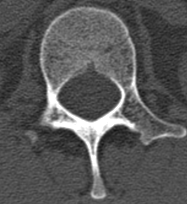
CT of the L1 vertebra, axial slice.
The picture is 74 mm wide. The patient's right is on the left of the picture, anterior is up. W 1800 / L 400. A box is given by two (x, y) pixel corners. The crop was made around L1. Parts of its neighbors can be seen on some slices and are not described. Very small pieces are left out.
Findings: Of L1, the slice shows the vertebral body, both pedicles, the left transverse process, both laminae with the pars regions and the spinous process. Widths on this slice: right pedicle about 5 mm, left pedicle about 7 mm. The interpedicular distance on this slice is about 24 mm.
The vertebral body of L1 is at box (39, 6)-(137, 90).
Right pedicle of L1: box (45, 87)-(65, 109).
Left pedicle of L1: box (116, 80)-(147, 108).
The left transverse process of L1 is at box (156, 118)-(186, 139).
The right lamina and pars region of L1 appears in 2 pieces: box (27, 130)-(39, 142); box (38, 108)-(93, 140).
Left lamina and pars region of L1: box (93, 104)-(158, 145).
Spinous process of L1: box (82, 140)-(107, 200).